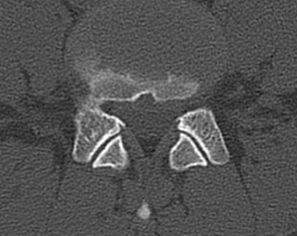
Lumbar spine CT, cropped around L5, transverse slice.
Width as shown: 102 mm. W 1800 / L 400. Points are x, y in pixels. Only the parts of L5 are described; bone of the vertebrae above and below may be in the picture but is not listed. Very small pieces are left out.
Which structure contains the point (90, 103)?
The right pedicle of L5.
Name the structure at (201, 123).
The left superior articular process of L5.
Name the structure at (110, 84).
The vertebral body of L5.
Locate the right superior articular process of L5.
(90, 131).